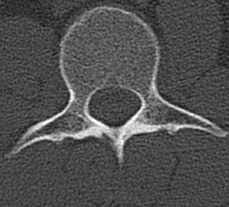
Lumbar spine CT, cropped around L2, three planes.
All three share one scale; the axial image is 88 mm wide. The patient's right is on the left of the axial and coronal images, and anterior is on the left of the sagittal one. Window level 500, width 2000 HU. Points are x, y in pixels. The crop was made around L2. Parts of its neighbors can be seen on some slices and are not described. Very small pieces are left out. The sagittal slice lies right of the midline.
Image 1, axial, parts of L2: vertebral body of L2 at (106, 47); right pedicle of L2 at (74, 104); left pedicle of L2 at (152, 98); right transverse process of L2 at (39, 132); left transverse process of L2 at (189, 120); right lamina and pars region of L2 at (80, 125); left lamina and pars region of L2 at (149, 120); spinous process of L2 at (119, 151).
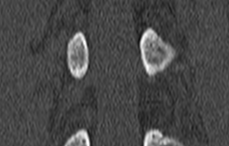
Image 2, coronal, parts of L2: right pedicle of L2 at (77, 51); left pedicle of L2 at (155, 53).
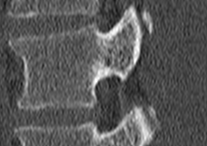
Image 3, sagittal, parts of L2: vertebral body of L2 at (59, 70); right pedicle of L2 at (105, 49); right superior articular process of L2 at (130, 26); right lamina and pars region of L2 at (125, 56).
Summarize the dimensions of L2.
- Width of the left pedicle on image 1: about 8 mm.
- The bony canal measures about 14 mm from front to back in the midline.